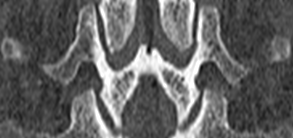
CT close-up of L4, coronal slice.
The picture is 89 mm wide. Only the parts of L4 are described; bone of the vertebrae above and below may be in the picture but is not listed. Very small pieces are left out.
Parts of L4 on this slice: both transverse processes, both superior articular processes, both laminae with the pars regions and both inferior articular processes.